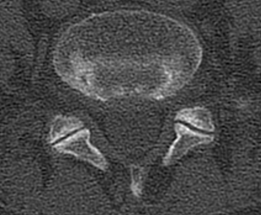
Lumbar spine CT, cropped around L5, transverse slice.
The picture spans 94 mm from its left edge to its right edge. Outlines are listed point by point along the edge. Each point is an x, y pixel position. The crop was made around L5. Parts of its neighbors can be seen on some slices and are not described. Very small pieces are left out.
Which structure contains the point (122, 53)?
The vertebral body of L5.
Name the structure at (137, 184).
The spinous process of L5.
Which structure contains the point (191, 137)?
The left inferior articular process of L5.
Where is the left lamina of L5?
Outline 134,165 142,168 142,178 134,177; outline 176,136 191,149 190,154 175,165 161,165 168,146.